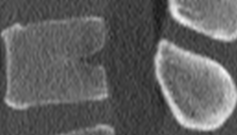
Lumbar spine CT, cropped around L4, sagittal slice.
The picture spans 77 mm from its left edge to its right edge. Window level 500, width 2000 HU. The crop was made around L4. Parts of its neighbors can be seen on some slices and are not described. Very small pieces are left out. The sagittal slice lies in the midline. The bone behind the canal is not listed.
Parts of L4 on this slice: the vertebral body. The body is about 29 mm high at the front, 27 mm centrally and 28 mm at the back. The bony canal measures about 16 mm from front to back in the midline.